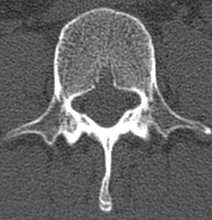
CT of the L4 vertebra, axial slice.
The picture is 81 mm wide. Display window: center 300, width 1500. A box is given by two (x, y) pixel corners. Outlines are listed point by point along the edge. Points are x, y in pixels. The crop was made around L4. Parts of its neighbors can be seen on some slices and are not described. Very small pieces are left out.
Vertebral body of L4: box (52, 6)-(161, 100).
The right pedicle of L4 is at box (43, 92)-(91, 119).
Position of the left pedicle of L4: box (119, 92)-(177, 119).
Right transverse process of L4: outline (42, 113) (45, 119) (39, 135) (21, 135) (6, 143) (2, 140) (4, 132) (33, 120).
Left transverse process of L4: box (175, 114)-(211, 136).
Left superior articular process of L4: box (142, 136)-(156, 150).
Right lamina and pars region of L4: box (39, 118)-(108, 146).
Position of the left lamina and pars region of L4: box (108, 118)-(177, 145).
Position of the spinous process of L4: box (98, 145)-(115, 212).
Of L4, the slice shows the vertebral body, both pedicles, both transverse processes, the left superior articular process, both laminae with the pars regions and the spinous process. On this slice the right pedicle is about 8 mm wide.